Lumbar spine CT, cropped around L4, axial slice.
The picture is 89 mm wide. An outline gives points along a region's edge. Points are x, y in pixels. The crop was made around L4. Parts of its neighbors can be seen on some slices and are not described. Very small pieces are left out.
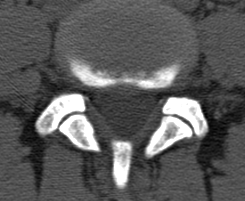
- Of L4, the slice shows both laminae, both inferior articular processes and the spinous process.
The right lamina of L4 appears in 2 pieces: outline (87, 121) (93, 125) (100, 152) (82, 151) (72, 145) (85, 128); outline (113, 141) (123, 141) (123, 157) (113, 158).
The left lamina of L4 appears in 2 pieces: outline (123, 141) (131, 142) (133, 146) (132, 155) (129, 157) (123, 157); outline (161, 125) (161, 129) (172, 145) (159, 155) (147, 158) (144, 155) (145, 146) (154, 130).
Position of the right inferior articular process of L4: outline (76, 113) (86, 115) (88, 121) (83, 132) (71, 144) (58, 129) (67, 117).
The left inferior articular process of L4 is at outline (167, 115) (177, 116) (186, 122) (193, 130) (192, 138) (172, 145) (160, 125) (162, 118).
The spinous process of L4 is at outline (130, 156) (128, 181) (126, 187) (120, 190) (113, 180) (113, 160).